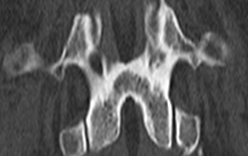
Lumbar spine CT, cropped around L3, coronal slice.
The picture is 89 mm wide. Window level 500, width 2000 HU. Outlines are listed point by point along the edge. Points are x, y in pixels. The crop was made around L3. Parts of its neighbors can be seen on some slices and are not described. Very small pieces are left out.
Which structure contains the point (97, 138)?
The right inferior articular process of L3.
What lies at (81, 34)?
The right superior articular process of L3.
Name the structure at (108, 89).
The right lamina and pars region of L3.
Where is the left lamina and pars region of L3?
Outline (180, 27) (188, 37) (199, 41) (203, 63) (198, 68) (182, 61) (176, 66) (171, 81) (172, 105) (166, 105) (159, 112) (151, 138) (140, 109) (128, 98) (128, 62) (143, 51) (147, 42) (170, 44) (178, 36).